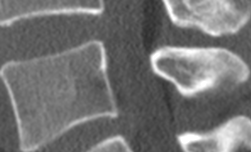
CT close-up of L5, sagittal slice.
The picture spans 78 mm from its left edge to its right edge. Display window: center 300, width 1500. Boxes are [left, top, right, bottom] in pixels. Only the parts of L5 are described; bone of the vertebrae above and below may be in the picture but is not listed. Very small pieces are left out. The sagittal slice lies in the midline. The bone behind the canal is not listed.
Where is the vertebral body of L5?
Box [0, 38, 120, 151].
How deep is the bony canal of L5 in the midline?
The bony canal measures about 13 mm from front to back in the midline.